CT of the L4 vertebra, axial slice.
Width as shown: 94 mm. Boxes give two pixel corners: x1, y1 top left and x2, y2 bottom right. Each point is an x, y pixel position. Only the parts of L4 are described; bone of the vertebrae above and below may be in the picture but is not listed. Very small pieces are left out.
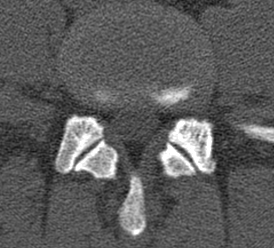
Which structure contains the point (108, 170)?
The right lamina of L4.
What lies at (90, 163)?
The right inferior articular process of L4.
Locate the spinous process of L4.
Box x1=118 y1=186 x2=148 y2=237.